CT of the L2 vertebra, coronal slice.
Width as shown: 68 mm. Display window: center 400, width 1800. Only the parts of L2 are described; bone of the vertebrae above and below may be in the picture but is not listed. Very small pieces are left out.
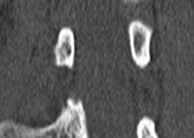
Findings: The slice cuts L2 through both pedicles. On this slice the pedicles lie about 19 mm apart.